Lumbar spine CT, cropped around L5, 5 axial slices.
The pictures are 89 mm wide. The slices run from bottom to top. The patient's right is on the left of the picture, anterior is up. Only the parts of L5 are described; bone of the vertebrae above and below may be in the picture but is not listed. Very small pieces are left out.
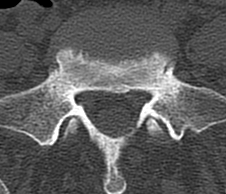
Image 1, axial, parts of L5: both inferior articular processes.
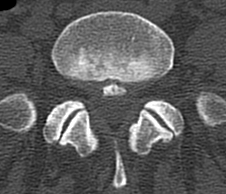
Image 2, axial, parts of L5: the vertebral body, both laminae, both inferior articular processes and the spinous process.
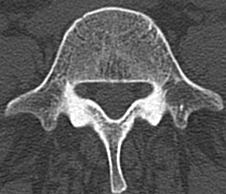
Image 3, axial, parts of L5: the vertebral body, both pedicles, both transverse processes, both laminae with the pars regions and the spinous process.
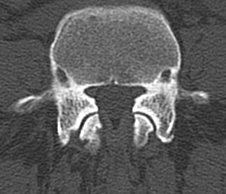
Image 4, axial, parts of L5: the vertebral body, both pedicles, both transverse processes, both superior articular processes and both laminae with the pars regions.
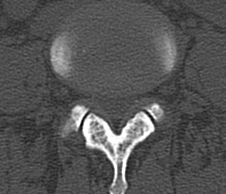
Image 5, axial, parts of L5: both superior articular processes.
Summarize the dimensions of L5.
The bony canal measures about 14 mm from front to back in the midline. The body is about 51 mm wide and 30 mm deep at mid-height.